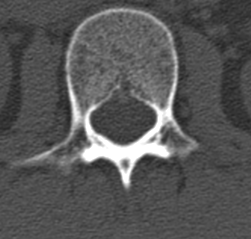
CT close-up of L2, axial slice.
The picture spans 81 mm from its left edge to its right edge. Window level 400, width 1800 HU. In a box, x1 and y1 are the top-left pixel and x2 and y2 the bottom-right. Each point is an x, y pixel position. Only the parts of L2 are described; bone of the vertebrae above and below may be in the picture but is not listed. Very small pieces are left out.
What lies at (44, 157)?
The right transverse process of L2.
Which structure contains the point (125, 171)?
The spinous process of L2.
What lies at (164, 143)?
The left lamina and pars region of L2.
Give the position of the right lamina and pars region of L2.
Box x1=50 y1=129 x2=125 y2=171.
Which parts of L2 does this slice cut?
The vertebral body, both pedicles, the right transverse process, both laminae with the pars regions and the spinous process.
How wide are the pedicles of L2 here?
On this slice the right pedicle is about 7 mm wide and the left pedicle about 6 mm.